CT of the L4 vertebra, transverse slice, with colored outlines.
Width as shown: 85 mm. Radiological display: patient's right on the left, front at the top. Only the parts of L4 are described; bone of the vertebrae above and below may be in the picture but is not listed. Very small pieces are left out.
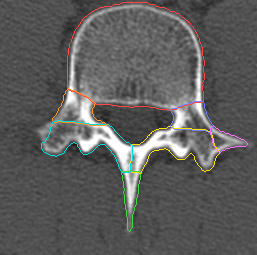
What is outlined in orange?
The right pedicle of L4.
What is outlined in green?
The spinous process of L4.
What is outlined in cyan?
The right lamina and pars region of L4.
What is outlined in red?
The vertebral body of L4.
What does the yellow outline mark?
The left lamina and pars region of L4.
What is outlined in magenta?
The left transverse process of L4.
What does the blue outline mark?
The left pedicle of L4.